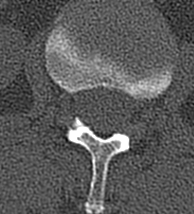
CT close-up of L1, transverse slice.
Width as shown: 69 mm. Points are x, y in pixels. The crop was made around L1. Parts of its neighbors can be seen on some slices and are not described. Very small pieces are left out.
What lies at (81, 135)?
The right lamina of L1.
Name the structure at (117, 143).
The left lamina of L1.
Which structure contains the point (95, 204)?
The spinous process of L1.
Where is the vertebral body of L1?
(65, 63).
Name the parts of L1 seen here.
The vertebral body, both laminae and the spinous process.